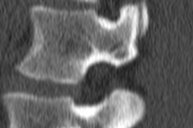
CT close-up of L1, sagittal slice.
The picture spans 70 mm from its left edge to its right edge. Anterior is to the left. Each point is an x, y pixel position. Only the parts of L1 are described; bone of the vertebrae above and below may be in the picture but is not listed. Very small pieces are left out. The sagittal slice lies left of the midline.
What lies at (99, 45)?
The left pedicle of L1.
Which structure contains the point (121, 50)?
The left lamina and pars region of L1.
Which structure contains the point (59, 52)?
The vertebral body of L1.
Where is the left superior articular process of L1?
(127, 23).